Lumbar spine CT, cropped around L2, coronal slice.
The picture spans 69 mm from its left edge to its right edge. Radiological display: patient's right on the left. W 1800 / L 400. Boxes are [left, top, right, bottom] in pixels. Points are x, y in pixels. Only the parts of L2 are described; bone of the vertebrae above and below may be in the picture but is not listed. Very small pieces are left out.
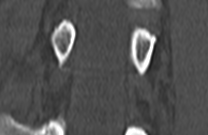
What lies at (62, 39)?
The right pedicle of L2.
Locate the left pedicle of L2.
Box [130, 28, 156, 74].
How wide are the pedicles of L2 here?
Widths on this slice: right pedicle about 9 mm, left pedicle about 8 mm.